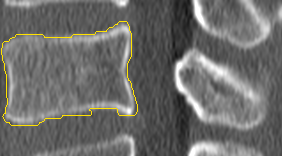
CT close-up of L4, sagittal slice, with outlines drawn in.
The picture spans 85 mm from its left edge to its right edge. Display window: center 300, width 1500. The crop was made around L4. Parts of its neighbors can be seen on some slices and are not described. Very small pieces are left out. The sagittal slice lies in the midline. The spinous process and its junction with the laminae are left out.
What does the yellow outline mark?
The vertebral body of L4.